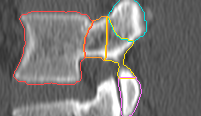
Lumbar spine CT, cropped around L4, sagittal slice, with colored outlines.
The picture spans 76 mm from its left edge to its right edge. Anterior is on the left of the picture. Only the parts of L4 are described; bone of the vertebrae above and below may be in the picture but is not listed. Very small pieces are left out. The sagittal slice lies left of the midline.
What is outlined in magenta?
The left inferior articular process of L4.
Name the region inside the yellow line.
The left lamina and pars region of L4.
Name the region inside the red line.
The vertebral body of L4.
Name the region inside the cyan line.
The left superior articular process of L4.
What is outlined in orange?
The left pedicle of L4.